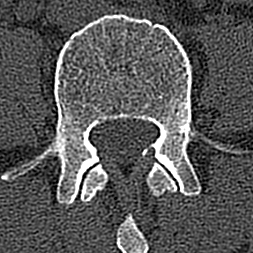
Lumbar spine CT, cropped around L4, transverse slice.
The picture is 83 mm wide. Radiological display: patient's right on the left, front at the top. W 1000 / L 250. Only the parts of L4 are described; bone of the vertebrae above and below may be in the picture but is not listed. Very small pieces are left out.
The slice cuts L4 through the vertebral body, both pedicles, both transverse processes, both superior articular processes and both laminae with the pars regions. Widths on this slice: right pedicle about 11 mm, left pedicle about 11 mm. The interpedicular distance on this slice is about 23 mm.